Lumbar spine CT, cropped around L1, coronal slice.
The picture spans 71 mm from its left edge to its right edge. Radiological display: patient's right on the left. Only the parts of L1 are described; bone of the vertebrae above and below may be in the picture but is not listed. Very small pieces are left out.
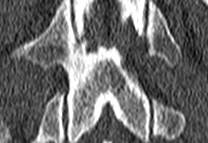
Parts of L1 on this slice: the right transverse process, both superior articular processes, both laminae with the pars regions and both inferior articular processes.